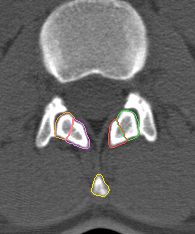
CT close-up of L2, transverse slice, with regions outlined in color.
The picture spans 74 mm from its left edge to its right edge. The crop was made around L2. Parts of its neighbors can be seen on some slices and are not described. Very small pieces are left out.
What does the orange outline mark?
The right inferior articular process of L2.
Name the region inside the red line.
The left lamina of L2.
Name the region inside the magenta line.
The right lamina of L2.
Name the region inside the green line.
The left inferior articular process of L2.
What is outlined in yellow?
The spinous process of L2.